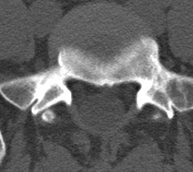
Lumbar spine CT, cropped around L5, 7 axial slices.
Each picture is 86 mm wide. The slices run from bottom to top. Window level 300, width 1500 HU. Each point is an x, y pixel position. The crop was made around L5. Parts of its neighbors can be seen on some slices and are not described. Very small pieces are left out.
Image 1, axial, parts of L5: right inferior articular process of L5 at (48, 116).
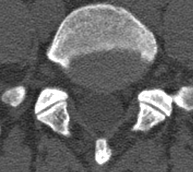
Image 2, axial, parts of L5: vertebral body of L5 at (89, 28); right lamina of L5 at (61, 126); left lamina of L5 at (138, 124); right inferior articular process of L5 at (54, 112); left inferior articular process of L5 at (150, 116); spinous process of L5 at (102, 152).
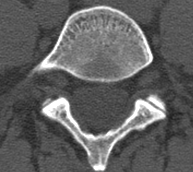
Image 3, axial, parts of L5: vertebral body of L5 at (98, 43); right pedicle of L5 at (43, 66); right lamina and pars region of L5 at (60, 111); left lamina of L5 at (137, 120); left inferior articular process of L5 at (154, 114); spinous process of L5 at (97, 155).
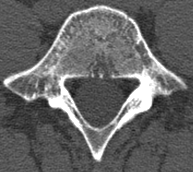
Image 4, axial, parts of L5: vertebral body of L5 at (102, 43); right pedicle of L5 at (47, 73); left pedicle of L5 at (154, 75); right transverse process of L5 at (21, 82); left transverse process of L5 at (173, 82); right lamina and pars region of L5 at (58, 97); left lamina and pars region of L5 at (141, 99); spinous process of L5 at (97, 152).
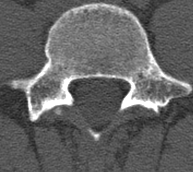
Image 5, axial, parts of L5: vertebral body of L5 at (99, 40); right pedicle of L5 at (49, 76); left pedicle of L5 at (149, 77); right transverse process of L5 at (25, 84); left transverse process of L5 at (174, 88); right superior articular process of L5 at (35, 112); right lamina and pars region of L5 at (64, 97); left lamina and pars region of L5 at (153, 98).
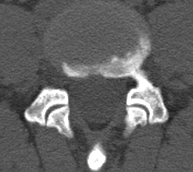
Image 6, axial, parts of L5: vertebral body of L5 at (126, 64); left pedicle of L5 at (141, 77); right superior articular process of L5 at (50, 96); left superior articular process of L5 at (151, 97).
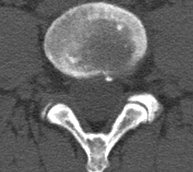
Image 7, axial, parts of L5: right superior articular process of L5 at (45, 107); left superior articular process of L5 at (155, 109).
Midline anteroposterior diameter of the bony canal: about 21 mm. The body is about 52 mm wide and 34 mm deep at mid-height.